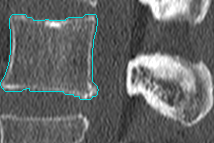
Lumbar spine CT, cropped around L2, sagittal slice, with colored outlines.
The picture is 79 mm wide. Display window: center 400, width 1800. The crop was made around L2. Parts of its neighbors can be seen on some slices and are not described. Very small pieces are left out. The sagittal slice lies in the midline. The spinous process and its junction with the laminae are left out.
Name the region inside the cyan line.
The vertebral body of L2.